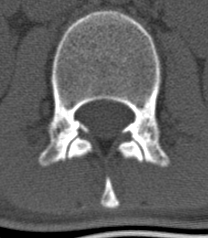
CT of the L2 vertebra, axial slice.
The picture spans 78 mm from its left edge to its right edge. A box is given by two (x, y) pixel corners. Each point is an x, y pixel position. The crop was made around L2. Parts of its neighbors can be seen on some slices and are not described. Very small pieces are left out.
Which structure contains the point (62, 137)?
The right superior articular process of L2.
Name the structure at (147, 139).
The left superior articular process of L2.
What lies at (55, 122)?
The right lamina and pars region of L2.
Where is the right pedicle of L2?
Box (53, 98)-(82, 118).
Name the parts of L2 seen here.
The vertebral body, both pedicles, both superior articular processes and both laminae with the pars regions.
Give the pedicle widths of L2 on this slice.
Widths on this slice: right pedicle about 9 mm, left pedicle about 9 mm.